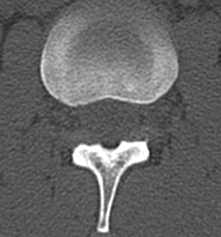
Lumbar spine CT, cropped around L2, transverse slice.
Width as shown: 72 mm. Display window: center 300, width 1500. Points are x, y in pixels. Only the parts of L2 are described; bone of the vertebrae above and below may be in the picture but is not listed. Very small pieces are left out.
Of L2, the slice shows the vertebral body, both laminae and the spinous process.
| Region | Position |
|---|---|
| vertebral body of L2 | (74, 70) |
| right lamina of L2 | (93, 156) |
| left lamina of L2 | (129, 152) |
| spinous process of L2 | (108, 184) |